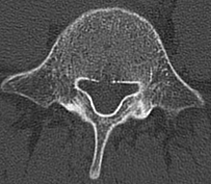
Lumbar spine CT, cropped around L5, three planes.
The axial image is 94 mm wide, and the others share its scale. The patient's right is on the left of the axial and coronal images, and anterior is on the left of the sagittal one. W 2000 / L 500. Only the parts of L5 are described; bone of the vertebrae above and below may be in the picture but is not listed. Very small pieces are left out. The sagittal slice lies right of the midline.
Image 1, axial, parts of L5: the vertebral body, both pedicles, both transverse processes, both laminae with the pars regions and the spinous process.
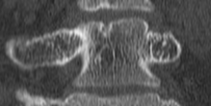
Image 2, coronal, parts of L5: the vertebral body, both pedicles and the right transverse process.
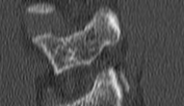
Image 3, sagittal, parts of L5: the vertebral body, the right pedicle, the right superior articular process, the right lamina and pars region and the right inferior articular process.
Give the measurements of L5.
The bony canal measures about 12 mm from front to back in the midline.